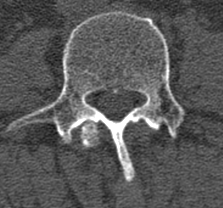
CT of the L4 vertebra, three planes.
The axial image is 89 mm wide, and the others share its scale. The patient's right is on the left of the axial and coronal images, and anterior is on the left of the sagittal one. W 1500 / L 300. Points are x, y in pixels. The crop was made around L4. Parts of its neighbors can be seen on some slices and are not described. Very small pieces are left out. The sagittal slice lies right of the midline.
Image 1, axial, parts of L4: vertebral body of L4 at (117, 51); right pedicle of L4 at (71, 95); left pedicle of L4 at (163, 96); right transverse process of L4 at (49, 112); left transverse process of L4 at (181, 113); right superior articular process of L4 at (88, 112); right lamina and pars region of L4 at (65, 111); left lamina and pars region of L4 at (154, 116); spinous process of L4 at (120, 144).
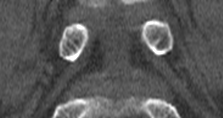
Image 2, coronal, parts of L4: vertebral body of L4 at (125, 71); right pedicle of L4 at (74, 38); left pedicle of L4 at (157, 35).
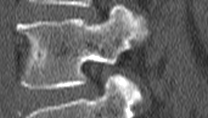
Image 3, sagittal, parts of L4: vertebral body of L4 at (56, 49); right pedicle of L4 at (95, 38); right superior articular process of L4 at (126, 28); right lamina and pars region of L4 at (113, 51); right inferior articular process of L4 at (137, 90).
Widths on image 1: right pedicle about 10 mm, left pedicle about 10 mm. On image 1 the pedicles lie about 24 mm apart.